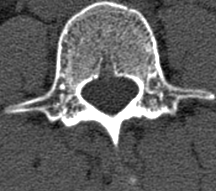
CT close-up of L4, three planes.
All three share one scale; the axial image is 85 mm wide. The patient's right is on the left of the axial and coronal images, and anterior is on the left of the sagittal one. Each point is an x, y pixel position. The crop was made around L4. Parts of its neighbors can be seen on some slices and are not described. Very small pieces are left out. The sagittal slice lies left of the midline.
Image 1, axial, parts of L4: vertebral body of L4 at (106, 39); right pedicle of L4 at (64, 89); left pedicle of L4 at (153, 84); right transverse process of L4 at (35, 105); left transverse process of L4 at (180, 94); right lamina and pars region of L4 at (70, 114); left lamina and pars region of L4 at (150, 108).
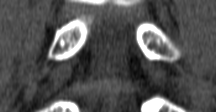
Image 2, coronal, parts of L4: vertebral body of L4 at (86, 21); right pedicle of L4 at (70, 38); left pedicle of L4 at (153, 42).
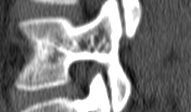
Image 3, sagittal, parts of L4: vertebral body of L4 at (48, 66); left pedicle of L4 at (84, 41); left superior articular process of L4 at (109, 22); left lamina and pars region of L4 at (107, 53); left inferior articular process of L4 at (120, 89).
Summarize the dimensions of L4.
Widths on image 1: right pedicle about 12 mm, left pedicle about 12 mm. On image 1 the pedicles lie about 21 mm apart. Midline anteroposterior diameter of the bony canal: about 14 mm.